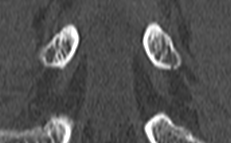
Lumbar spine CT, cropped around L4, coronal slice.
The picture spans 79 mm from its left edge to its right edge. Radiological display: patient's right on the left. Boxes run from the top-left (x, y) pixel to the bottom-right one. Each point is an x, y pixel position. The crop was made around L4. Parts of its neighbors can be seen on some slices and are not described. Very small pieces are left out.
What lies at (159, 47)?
The left pedicle of L4.
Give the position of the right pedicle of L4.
Box (42, 22) to (80, 69).
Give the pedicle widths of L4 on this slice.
Widths on this slice: right pedicle about 10 mm, left pedicle about 11 mm.